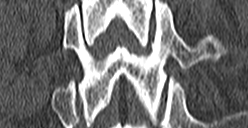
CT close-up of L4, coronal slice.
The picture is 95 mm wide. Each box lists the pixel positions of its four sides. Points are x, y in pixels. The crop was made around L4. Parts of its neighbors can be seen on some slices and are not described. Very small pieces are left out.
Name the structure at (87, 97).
The right inferior articular process of L4.
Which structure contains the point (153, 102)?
The left inferior articular process of L4.
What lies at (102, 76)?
The right lamina and pars region of L4.
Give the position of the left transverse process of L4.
Box left=193, top=35, right=228, bottom=62.